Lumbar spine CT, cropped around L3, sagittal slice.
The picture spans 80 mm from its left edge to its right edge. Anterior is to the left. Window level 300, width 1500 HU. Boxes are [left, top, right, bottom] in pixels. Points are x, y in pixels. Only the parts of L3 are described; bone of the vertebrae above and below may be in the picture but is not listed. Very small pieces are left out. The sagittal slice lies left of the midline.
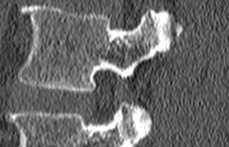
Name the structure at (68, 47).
The vertebral body of L3.
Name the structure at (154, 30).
The left superior articular process of L3.
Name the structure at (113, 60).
The left pedicle of L3.
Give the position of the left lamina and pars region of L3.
Box [121, 29, 153, 77].